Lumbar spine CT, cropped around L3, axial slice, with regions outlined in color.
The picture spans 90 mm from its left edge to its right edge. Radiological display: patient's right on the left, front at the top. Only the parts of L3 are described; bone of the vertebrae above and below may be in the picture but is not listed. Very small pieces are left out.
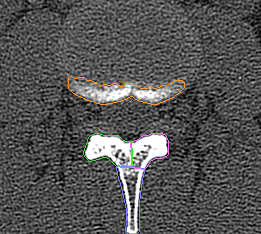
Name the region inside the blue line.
The spinous process of L3.
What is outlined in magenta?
The left lamina of L3.
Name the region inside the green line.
The right lamina of L3.
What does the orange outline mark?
The vertebral body of L3.